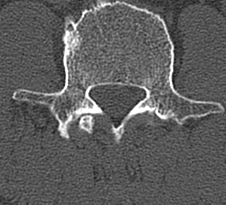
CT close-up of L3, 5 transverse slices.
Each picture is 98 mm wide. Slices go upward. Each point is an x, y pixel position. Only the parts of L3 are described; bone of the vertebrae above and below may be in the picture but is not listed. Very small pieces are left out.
Image 1, axial, parts of L3: right inferior articular process of L3 at (85, 124).
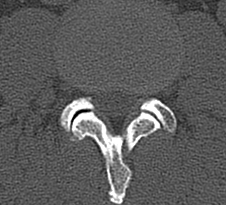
Image 2, axial, parts of L3: right lamina of L3 at (97, 130); left lamina of L3 at (136, 130); right inferior articular process of L3 at (80, 125); left inferior articular process of L3 at (153, 125); spinous process of L3 at (118, 173).
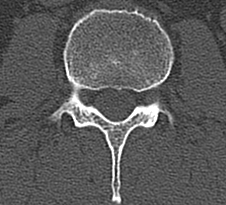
Image 3, axial, parts of L3: vertebral body of L3 at (124, 49); right pedicle of L3 at (74, 99); left pedicle of L3 at (157, 102); right lamina and pars region of L3 at (82, 117); left lamina and pars region of L3 at (143, 116); spinous process of L3 at (116, 148).
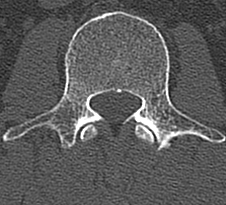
Image 4, axial, parts of L3: vertebral body of L3 at (119, 52); right pedicle of L3 at (70, 100); left pedicle of L3 at (161, 99); right transverse process of L3 at (44, 119); left transverse process of L3 at (188, 126); right superior articular process of L3 at (87, 115); left superior articular process of L3 at (146, 116); right lamina and pars region of L3 at (61, 118); left lamina and pars region of L3 at (172, 129).
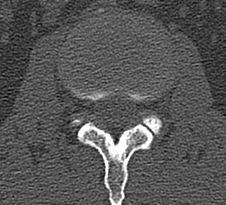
Image 5, axial, parts of L3: right superior articular process of L3 at (76, 121); left superior articular process of L3 at (153, 122).
Widths on image 4: right pedicle about 13 mm, left pedicle about 13 mm. The interpedicular distance on image 4 is about 24 mm. Midline anteroposterior diameter of the bony canal: about 13 mm. The vertebral body measures about 45 mm across at its waist and 36 mm from front to back.